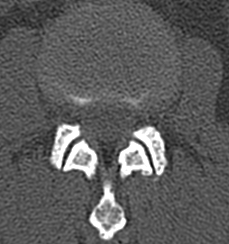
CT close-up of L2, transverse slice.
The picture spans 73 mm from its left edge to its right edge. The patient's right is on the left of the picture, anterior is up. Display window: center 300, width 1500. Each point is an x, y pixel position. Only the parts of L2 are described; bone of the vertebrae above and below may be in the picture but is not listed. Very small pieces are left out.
Parts of L2 on this slice: both laminae, both inferior articular processes and the spinous process.
{"right lamina of L2": "(89, 164)", "left lamina of L2": "(127, 164)", "right inferior articular process of L2": "(75, 156)", "left inferior articular process of L2": "(137, 151)", "spinous process of L2": "(108, 217)"}